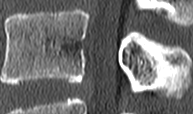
Lumbar spine CT, cropped around L4, sagittal slice.
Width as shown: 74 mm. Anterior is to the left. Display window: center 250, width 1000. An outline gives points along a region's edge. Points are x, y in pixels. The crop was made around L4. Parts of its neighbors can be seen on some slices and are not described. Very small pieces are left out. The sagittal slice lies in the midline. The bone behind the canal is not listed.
The slice cuts L4 through the vertebral body. Body height: about 27 mm anterior, 27 mm central, 29 mm posterior. The bony canal measures about 13 mm from front to back in the midline.
Position of the vertebral body of L4: outline 71,10 88,10 90,18 86,39 77,44 85,59 82,83 1,82 6,18.